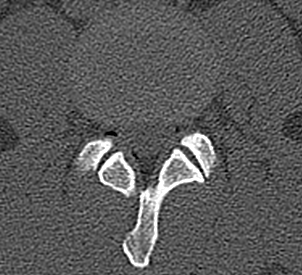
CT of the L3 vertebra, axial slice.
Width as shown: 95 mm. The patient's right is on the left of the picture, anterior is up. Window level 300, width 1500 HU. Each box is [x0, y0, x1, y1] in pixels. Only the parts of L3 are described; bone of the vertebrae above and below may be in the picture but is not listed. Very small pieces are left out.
Of L3, the slice shows both laminae, both inferior articular processes and the spinous process.
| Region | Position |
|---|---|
| right lamina of L3 | box [107, 156, 146, 200] |
| left lamina of L3 | box [145, 151, 185, 201] |
| right inferior articular process of L3 | box [97, 151, 124, 185] |
| left inferior articular process of L3 | box [174, 148, 205, 184] |
| spinous process of L3 | box [122, 200, 162, 268] |